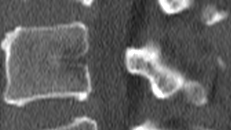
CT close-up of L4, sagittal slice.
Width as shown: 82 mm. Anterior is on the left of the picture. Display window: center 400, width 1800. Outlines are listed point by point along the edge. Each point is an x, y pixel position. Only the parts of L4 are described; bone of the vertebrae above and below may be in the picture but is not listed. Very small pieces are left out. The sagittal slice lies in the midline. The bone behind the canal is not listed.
- The slice cuts L4 through the vertebral body.
- Body height: about 28 mm anterior, 26 mm central, 29 mm posterior.
- The bony canal measures about 13 mm from front to back in the midline.
The vertebral body of L4 is at outline 68,22 88,22 92,28 86,56 94,85 91,98 52,98 27,107 4,104 0,43 8,30 17,24 45,27.